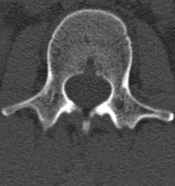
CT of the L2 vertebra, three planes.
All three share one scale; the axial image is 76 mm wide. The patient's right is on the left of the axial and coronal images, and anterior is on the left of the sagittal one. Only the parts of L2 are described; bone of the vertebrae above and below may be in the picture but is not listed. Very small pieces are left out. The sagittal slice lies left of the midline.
Image 1, axial, parts of L2: the vertebral body, both pedicles, both transverse processes, both superior articular processes and both laminae with the pars regions.
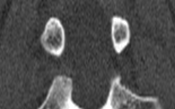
Image 2, coronal, parts of L2: both pedicles.
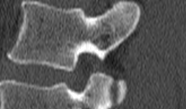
Image 3, sagittal, parts of L2: the vertebral body, the left pedicle, the left superior articular process, the left lamina and pars region and the left inferior articular process.
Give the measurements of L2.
Widths on image 1: right pedicle about 9 mm, left pedicle about 8 mm. On image 1 the pedicles lie about 19 mm apart.